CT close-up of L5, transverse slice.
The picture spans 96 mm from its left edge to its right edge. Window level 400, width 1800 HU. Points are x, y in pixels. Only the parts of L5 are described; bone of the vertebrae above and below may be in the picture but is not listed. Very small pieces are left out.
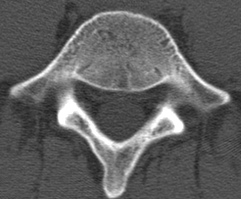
Parts of L5 on this slice: the vertebral body, both pedicles, both transverse processes, both laminae with the pars regions and the spinous process.
Vertebral body of L5: (119, 51).
Right pedicle of L5: (49, 82).
Position of the left pedicle of L5: (185, 86).
Right transverse process of L5: (22, 90).
Position of the left transverse process of L5: (220, 96).
Right lamina and pars region of L5: (70, 115).
Left lamina and pars region of L5: (166, 120).
The spinous process of L5 is at (116, 172).